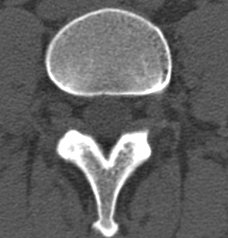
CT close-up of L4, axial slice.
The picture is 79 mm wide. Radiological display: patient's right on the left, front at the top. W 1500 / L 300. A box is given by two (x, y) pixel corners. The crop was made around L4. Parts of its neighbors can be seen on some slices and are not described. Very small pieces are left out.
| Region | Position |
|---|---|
| vertebral body of L4 | box (44, 7)-(173, 97) |
| right lamina of L4 | box (55, 129)-(108, 178) |
| left lamina of L4 | box (107, 129)-(152, 175) |
| spinous process of L4 | box (87, 174)-(129, 237) |
The slice cuts L4 through the vertebral body, both laminae and the spinous process.